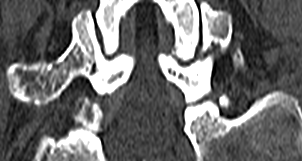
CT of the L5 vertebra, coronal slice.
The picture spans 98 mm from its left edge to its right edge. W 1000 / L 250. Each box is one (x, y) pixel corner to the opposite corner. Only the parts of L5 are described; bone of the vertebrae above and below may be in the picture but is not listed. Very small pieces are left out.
The slice cuts L5 through the right transverse process, both superior articular processes and both laminae with the pars regions.
{"right transverse process of L5": "box (4, 60) to (57, 105)", "right superior articular process of L5": "box (65, 11) to (109, 61)", "left superior articular process of L5": "box (199, 1) to (234, 60)", "right lamina and pars region of L5": "box (40, 52) to (137, 104)", "left lamina and pars region of L5": "box (158, 54) to (214, 103)"}